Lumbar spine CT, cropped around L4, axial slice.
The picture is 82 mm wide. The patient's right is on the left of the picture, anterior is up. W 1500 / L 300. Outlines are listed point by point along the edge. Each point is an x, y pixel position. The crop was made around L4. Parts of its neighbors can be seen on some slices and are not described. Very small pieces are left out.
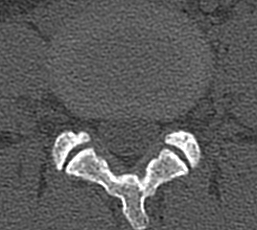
Findings: Of L4, the slice shows both laminae, both inferior articular processes and the spinous process.
The right lamina of L4 is at outline 97,156 105,158 118,175 132,172 133,189 104,189 99,184 71,175 82,169.
The left lamina of L4 is at outline 157,157 179,176 163,182 157,189 133,189 132,172 141,178 148,161.
Right inferior articular process of L4: outline 89,145 97,150 97,158 68,177 64,170 67,162.
Left inferior articular process of L4: outline 163,148 169,148 178,154 190,169 190,174 179,176 173,173 158,157.
Position of the spinous process of L4: outline 104,189 156,189 155,195 146,201 145,206 150,221 147,229 130,228 122,213 122,203 117,198 110,197.